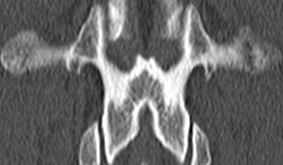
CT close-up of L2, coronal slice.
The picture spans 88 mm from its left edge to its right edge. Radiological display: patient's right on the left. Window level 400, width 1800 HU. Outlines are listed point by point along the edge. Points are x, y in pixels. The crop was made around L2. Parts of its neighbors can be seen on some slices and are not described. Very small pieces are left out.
Parts of L2 on this slice: both transverse processes, both superior articular processes, both laminae with the pars regions and both inferior articular processes.
The right transverse process of L2 is at outline 29,29 57,50 59,59 47,67 11,74 3,67 0,55 12,38.
The left transverse process of L2 is at outline 248,28 271,55 273,62 263,73 229,68 222,63 222,46.
Right superior articular process of L2: outline 95,3 103,6 106,14 107,44 101,50 86,47 79,36 80,27.
The left superior articular process of L2 is at outline 190,3 198,7 207,33 201,46 185,54 180,50 180,32 184,9.
Position of the right lamina and pars region of L2: outline 79,33 87,47 97,50 106,48 108,58 123,71 131,67 137,54 144,56 144,109 140,116 140,131 124,148 119,146 111,127 100,120 103,87 97,69 89,64 81,74 76,74 67,71 58,59 60,49 72,42.
Position of the left lamina and pars region of L2: outline 207,32 222,47 223,65 210,79 206,79 201,67 193,70 186,87 191,120 185,118 177,126 170,148 164,148 154,136 150,114 144,108 144,56 153,55 164,68 168,69 181,53 187,54 199,47.
Position of the right inferior articular process of L2: outline 101,120 111,126 121,148 113,164 108,164 104,156.
Position of the left inferior articular process of L2: outline 184,118 190,118 191,130 188,153 181,164 169,149 174,131.